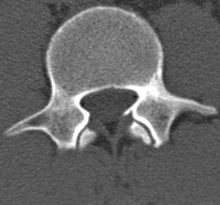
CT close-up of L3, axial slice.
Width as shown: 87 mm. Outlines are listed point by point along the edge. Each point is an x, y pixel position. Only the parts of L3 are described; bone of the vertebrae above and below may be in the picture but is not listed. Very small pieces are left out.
Parts of L3 on this slice: the vertebral body, both pedicles, both transverse processes, both superior articular processes and both laminae with the pars regions. On this slice the right pedicle is about 12 mm wide and the left pedicle about 12 mm. The interpedicular distance on this slice is about 23 mm.
{"vertebral body of L3": "outline 95,5 133,10 150,23 163,45 162,79 86,96 50,84 45,52 51,36 67,18", "right pedicle of L3": "outline 52,83 67,91 85,94 81,101 81,107 64,110 44,109 49,101", "left pedicle of L3": "outline 157,79 163,79 171,100 136,103 137,96 131,89", "right transverse process of L3": "outline 44,108 46,109 46,116 43,122 43,131 26,132 14,137 4,134 7,128 19,120", "left transverse process of L3": "outline 170,94 214,106 219,114 205,116 188,110 179,114", "right superior articular process of L3": "outline 80,107 89,111 89,123 80,134 76,149 60,152 54,143 61,122", "left superior articular process of L3": "outline 138,103 156,111 164,120 170,132 166,144 154,147 149,130 133,119 130,111 131,107", "right lamina and pars region of L3": "outline 70,108 76,109 62,121 55,142 43,132 46,110", "left lamina and pars region of L3": "outline 167,100 175,104 179,113 170,130 155,111 139,103 164,102"}